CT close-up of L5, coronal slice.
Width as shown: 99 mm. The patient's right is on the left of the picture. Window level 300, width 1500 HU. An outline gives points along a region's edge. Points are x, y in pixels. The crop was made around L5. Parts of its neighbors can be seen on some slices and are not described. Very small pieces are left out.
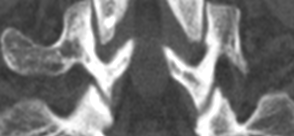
Findings: Parts of L5 on this slice: the right transverse process, both superior articular processes, both laminae with the pars regions and the left inferior articular process.
Position of the right transverse process of L5: outline (3, 29) (28, 33) (51, 56) (29, 76) (12, 71) (0, 54).
The right superior articular process of L5 is at outline (81, 0) (91, 0) (96, 44) (64, 45) (59, 41) (64, 24) (63, 12) (66, 6).
The left superior articular process of L5 is at outline (206, 1) (239, 7) (242, 19) (238, 44) (203, 44) (207, 25).
Position of the right lamina and pars region of L5: outline (132, 37) (137, 43) (132, 61) (111, 92) (99, 87) (96, 79) (80, 64) (76, 64) (61, 74) (42, 74) (36, 71) (50, 55) (46, 47) (51, 47) (57, 40) (65, 45) (96, 44) (99, 55) (105, 62) (111, 60) (117, 54) (118, 45).
The left lamina and pars region of L5 is at outline (239, 42) (243, 47) (244, 57) (250, 63) (247, 72) (243, 75) (237, 68) (232, 68) (231, 61) (226, 55) (224, 55) (215, 63) (214, 86) (198, 92) (193, 99) (189, 96) (190, 93) (167, 73) (169, 67) (164, 63) (161, 45) (171, 47) (190, 66) (195, 67) (199, 61) (203, 60) (206, 50) (210, 48) (209, 45) (235, 45).
Left inferior articular process of L5: outline (208, 87) (212, 88) (206, 100) (206, 106) (200, 113) (195, 109) (193, 98) (197, 92).